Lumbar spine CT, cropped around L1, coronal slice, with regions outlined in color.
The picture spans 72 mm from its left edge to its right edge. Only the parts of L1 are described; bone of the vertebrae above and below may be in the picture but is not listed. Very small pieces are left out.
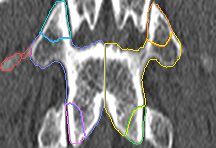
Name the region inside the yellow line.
The left lamina and pars region of L1.
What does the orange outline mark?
The left superior articular process of L1.
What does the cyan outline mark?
The right superior articular process of L1.
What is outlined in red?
The right transverse process of L1.
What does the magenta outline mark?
The right inferior articular process of L1.
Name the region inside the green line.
The left inferior articular process of L1.
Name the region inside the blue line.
The right lamina and pars region of L1.